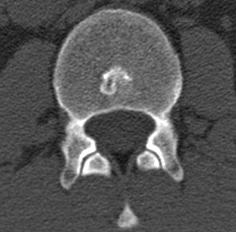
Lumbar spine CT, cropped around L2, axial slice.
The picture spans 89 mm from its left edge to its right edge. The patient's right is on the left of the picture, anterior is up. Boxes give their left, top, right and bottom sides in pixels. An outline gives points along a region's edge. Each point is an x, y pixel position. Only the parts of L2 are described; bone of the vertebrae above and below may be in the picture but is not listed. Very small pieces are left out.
Vertebral body of L2: box left=52, top=8, right=183, bottom=121.
The right pedicle of L2 is at box left=63, top=116, right=88, bottom=131.
The left pedicle of L2 is at box left=151, top=112, right=174, bottom=129.
Position of the right superior articular process of L2: box left=59, top=132, right=97, bottom=189.
The left superior articular process of L2 is at box left=145, top=130, right=185, bottom=182.
The right lamina and pars region of L2 is at outline (65, 131) (85, 131) (86, 133) (83, 132) (73, 137) (63, 149) (63, 153) (62, 151) (60, 148) (60, 143) (65, 134).
The left lamina and pars region of L2 is at outline (155, 128) (174, 129) (178, 134) (177, 152) (167, 133) (160, 130) (154, 130).
- Of L2, the slice shows the vertebral body, both pedicles, both superior articular processes and both laminae with the pars regions.
- Width of the left pedicle on this slice: about 7 mm.